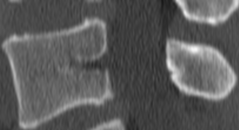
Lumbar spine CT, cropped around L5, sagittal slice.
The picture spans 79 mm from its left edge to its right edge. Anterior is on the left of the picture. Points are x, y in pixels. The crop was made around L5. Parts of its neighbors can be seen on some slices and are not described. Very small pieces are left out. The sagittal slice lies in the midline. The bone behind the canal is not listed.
{"vertebral body of L5": "(52, 72)"}
Of L5, the slice shows the vertebral body. The body is about 34 mm high at the front, 27 mm centrally and 29 mm at the back.